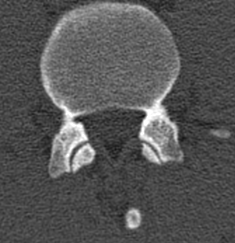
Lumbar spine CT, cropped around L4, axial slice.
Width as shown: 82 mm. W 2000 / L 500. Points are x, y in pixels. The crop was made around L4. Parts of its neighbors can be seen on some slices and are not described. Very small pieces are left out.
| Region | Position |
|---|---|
| vertebral body of L4 | (101, 55) |
| right pedicle of L4 | (67, 118) |
| left pedicle of L4 | (158, 112) |
| left transverse process of L4 | (219, 133) |
| right superior articular process of L4 | (68, 139) |
| left superior articular process of L4 | (163, 143) |
| left lamina and pars region of L4 | (173, 129) |
Parts of L4 on this slice: the vertebral body, both pedicles, the left transverse process, both superior articular processes and the left lamina and pars region.